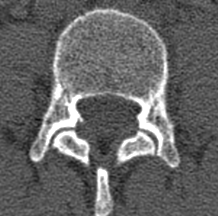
CT of the L4 vertebra, axial slice.
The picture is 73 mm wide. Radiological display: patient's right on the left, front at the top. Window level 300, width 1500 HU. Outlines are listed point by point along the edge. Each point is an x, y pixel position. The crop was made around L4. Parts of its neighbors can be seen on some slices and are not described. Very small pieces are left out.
- The slice cuts L4 through the vertebral body, both pedicles and both superior articular processes.
The vertebral body of L4 is at outline 97,7 130,11 158,30 168,50 166,91 135,102 80,100 55,85 56,38 74,17.
Position of the right pedicle of L4: outline 54,84 81,96 77,107 47,107.
The left pedicle of L4 is at outline 164,90 167,94 168,115 141,112 138,104 135,103 149,93.
Position of the right superior articular process of L4: outline 70,107 75,107 80,112 83,121 79,122 74,129 59,131 52,138 45,158 40,163 34,163 29,158 29,148 36,137 42,117 55,110.
Left superior articular process of L4: outline 140,112 155,113 173,123 174,136 182,161 177,168 167,167 157,157 155,137 150,132 141,131 138,128 136,115.